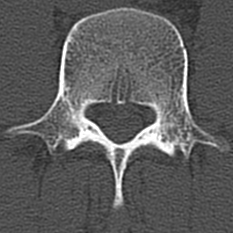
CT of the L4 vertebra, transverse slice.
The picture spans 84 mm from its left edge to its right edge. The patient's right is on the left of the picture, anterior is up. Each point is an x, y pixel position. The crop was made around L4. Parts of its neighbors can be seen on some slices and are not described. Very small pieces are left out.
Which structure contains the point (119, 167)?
The spinous process of L4.
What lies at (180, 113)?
The left pedicle of L4.
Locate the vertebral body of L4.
(121, 55).
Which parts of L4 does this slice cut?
The vertebral body, both pedicles, both transverse processes, the right superior articular process, both laminae with the pars regions and the spinous process.
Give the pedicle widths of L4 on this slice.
On this slice the right pedicle is about 13 mm wide and the left pedicle about 12 mm.